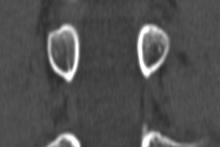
Lumbar spine CT, cropped around L2, coronal slice.
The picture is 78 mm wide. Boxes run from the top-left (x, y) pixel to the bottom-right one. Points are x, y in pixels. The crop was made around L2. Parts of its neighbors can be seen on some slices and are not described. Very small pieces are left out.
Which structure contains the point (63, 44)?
The right pedicle of L2.
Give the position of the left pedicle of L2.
Box (136, 24) to (171, 78).
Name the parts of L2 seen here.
Both pedicles.
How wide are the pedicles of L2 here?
On this slice the right pedicle is about 12 mm wide and the left pedicle about 12 mm.